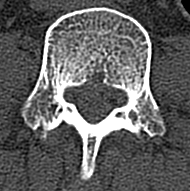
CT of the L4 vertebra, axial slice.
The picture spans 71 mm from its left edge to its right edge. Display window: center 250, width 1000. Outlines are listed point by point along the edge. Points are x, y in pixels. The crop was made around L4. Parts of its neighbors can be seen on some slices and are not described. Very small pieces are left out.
Findings: Of L4, the slice shows the vertebral body, both pedicles, both transverse processes, both laminae with the pars regions and the spinous process. On this slice the right pedicle is about 11 mm wide and the left pedicle about 10 mm.
Position of the vertebral body of L4: outline 89,6 121,10 149,31 151,85 125,92 102,85 67,89 38,76 47,27.
The right pedicle of L4 is at outline 40,75 65,85 67,88 64,96 68,103 34,103 28,105 27,98.
Left pedicle of L4: outline 146,85 151,87 158,105 158,113 148,110 116,110 125,105 128,100 124,91.
The right transverse process of L4 is at outline 27,102 29,105 29,115 27,119 24,119 19,114 19,110.
The left transverse process of L4 is at outline 157,113 165,120 167,126 163,135 159,133.
Position of the right lamina and pars region of L4: outline 33,103 74,104 80,114 91,123 90,138 81,138 72,126 65,123 53,130 45,127 32,130 26,125 25,119 29,114 29,105.
Position of the left lamina and pars region of L4: outline 115,109 156,112 160,135 151,138 145,133 137,135 119,130 112,132 103,139 90,139 91,124 100,121.
Spinous process of L4: outline 82,138 102,139 94,174 88,180 80,177.